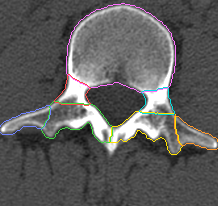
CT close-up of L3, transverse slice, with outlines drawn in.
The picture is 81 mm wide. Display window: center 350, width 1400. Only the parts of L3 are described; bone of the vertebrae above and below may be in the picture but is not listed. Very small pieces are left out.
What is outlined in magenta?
The vertebral body of L3.
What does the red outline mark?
The right pedicle of L3.
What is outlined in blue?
The right transverse process of L3.
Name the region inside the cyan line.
The left pedicle of L3.
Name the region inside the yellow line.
The left lamina and pars region of L3.
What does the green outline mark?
The right lamina and pars region of L3.
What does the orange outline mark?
The left transverse process of L3.